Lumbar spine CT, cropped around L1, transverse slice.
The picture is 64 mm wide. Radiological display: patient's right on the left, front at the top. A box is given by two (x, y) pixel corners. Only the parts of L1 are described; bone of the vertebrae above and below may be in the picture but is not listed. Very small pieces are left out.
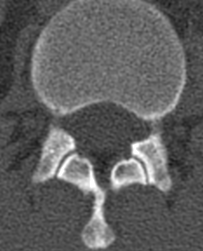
- The slice cuts L1 through both laminae, both inferior articular processes and the spinous process.
Right lamina of L1: box (65, 156)-(101, 202).
The left lamina of L1 is at box (109, 158)-(137, 191).
Position of the right inferior articular process of L1: box (55, 153)-(80, 181).
Left inferior articular process of L1: box (125, 156)-(148, 186).
Spinous process of L1: box (81, 200)-(116, 250).